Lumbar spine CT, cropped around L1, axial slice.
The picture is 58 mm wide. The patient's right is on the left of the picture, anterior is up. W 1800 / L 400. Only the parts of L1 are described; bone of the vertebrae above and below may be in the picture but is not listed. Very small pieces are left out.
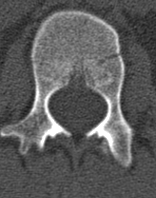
The slice cuts L1 through the vertebral body, both pedicles, the right transverse process, both superior articular processes and both laminae with the pars regions. Width of the right pedicle on this slice: about 6 mm.